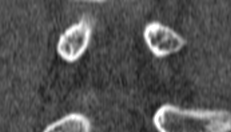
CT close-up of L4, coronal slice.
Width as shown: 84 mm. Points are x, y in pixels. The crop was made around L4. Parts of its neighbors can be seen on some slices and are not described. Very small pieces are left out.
The slice cuts L4 through the vertebral body and both pedicles. Widths on this slice: right pedicle about 11 mm, left pedicle about 14 mm. On this slice the pedicles lie about 20 mm apart.
Vertebral body of L4: (85, 17).
Position of the right pedicle of L4: (71, 46).
The left pedicle of L4 is at (164, 41).